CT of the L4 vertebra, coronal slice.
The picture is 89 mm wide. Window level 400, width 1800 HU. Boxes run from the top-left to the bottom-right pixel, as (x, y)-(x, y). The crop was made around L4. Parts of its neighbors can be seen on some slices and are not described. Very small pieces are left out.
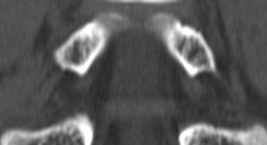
Of L4, the slice shows the vertebral body and both pedicles. On this slice the pedicles lie about 24 mm apart.
The vertebral body of L4 appears in 2 pieces: box (89, 12)-(133, 43); box (143, 13)-(181, 40).
Right pedicle of L4: box (53, 22)-(107, 77).
Position of the left pedicle of L4: box (164, 23)-(218, 77).